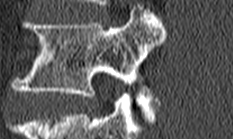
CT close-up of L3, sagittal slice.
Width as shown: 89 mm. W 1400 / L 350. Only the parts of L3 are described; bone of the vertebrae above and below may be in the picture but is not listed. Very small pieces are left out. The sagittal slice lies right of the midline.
- The slice cuts L3 through the vertebral body, the right pedicle, the right superior articular process, the right lamina and pars region and the right inferior articular process.